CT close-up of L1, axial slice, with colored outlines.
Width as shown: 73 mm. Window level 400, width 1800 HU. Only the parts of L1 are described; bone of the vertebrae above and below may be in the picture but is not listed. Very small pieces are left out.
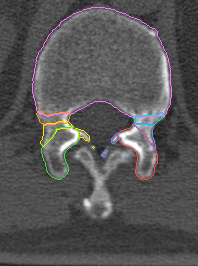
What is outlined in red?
The left superior articular process of L1.
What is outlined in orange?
The right pedicle of L1.
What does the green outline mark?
The right superior articular process of L1.
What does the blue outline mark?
The left lamina and pars region of L1.
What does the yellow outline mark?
The right lamina and pars region of L1.
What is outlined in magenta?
The vertebral body of L1.
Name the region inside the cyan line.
The left pedicle of L1.